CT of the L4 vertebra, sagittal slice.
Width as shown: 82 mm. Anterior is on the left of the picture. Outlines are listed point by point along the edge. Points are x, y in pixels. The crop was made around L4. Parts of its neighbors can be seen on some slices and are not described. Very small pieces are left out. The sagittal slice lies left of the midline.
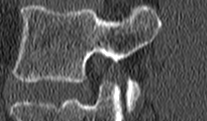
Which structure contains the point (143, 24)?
The left superior articular process of L4.
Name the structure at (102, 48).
The left pedicle of L4.
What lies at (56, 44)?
The vertebral body of L4.
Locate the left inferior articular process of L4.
Outline (135, 81) (142, 88) (142, 94) (135, 103) (134, 110) (127, 114) (125, 83).
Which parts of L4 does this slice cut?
The vertebral body, the left pedicle, the left superior articular process, the left lamina and pars region and the left inferior articular process.